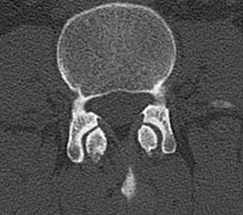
CT of the L4 vertebra, axial slice.
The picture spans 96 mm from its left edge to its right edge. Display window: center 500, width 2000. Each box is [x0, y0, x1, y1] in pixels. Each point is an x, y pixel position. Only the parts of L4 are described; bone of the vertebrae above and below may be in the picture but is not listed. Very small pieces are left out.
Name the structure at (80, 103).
The right pedicle of L4.
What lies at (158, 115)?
The left superior articular process of L4.
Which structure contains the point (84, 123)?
The right superior articular process of L4.
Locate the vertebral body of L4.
Box [56, 2, 179, 98].
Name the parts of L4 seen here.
The vertebral body, both pedicles, the left transverse process and both superior articular processes.